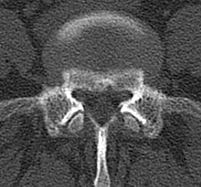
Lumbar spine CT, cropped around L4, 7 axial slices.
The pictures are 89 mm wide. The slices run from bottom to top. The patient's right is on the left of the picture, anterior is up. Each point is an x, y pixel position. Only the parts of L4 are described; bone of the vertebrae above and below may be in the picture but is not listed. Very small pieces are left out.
Image 1, axial, parts of L4: vertebral body of L4 at (72, 27); right inferior articular process of L4 at (76, 124); left inferior articular process of L4 at (130, 123).
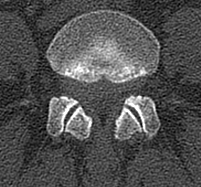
Image 2, axial, parts of L4: vertebral body of L4 at (104, 43); right lamina of L4 at (84, 130); left lamina of L4 at (123, 131); right inferior articular process of L4 at (74, 120); left inferior articular process of L4 at (133, 122).
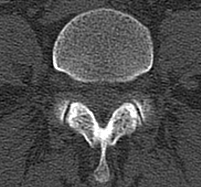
Image 3, axial, parts of L4: vertebral body of L4 at (101, 45); right lamina of L4 at (83, 121); left lamina of L4 at (122, 122); left inferior articular process of L4 at (134, 110); spinous process of L4 at (101, 174).
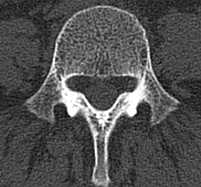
Image 4, axial, parts of L4: vertebral body of L4 at (102, 41); right pedicle of L4 at (54, 83); left pedicle of L4 at (147, 83); right transverse process of L4 at (32, 104); left transverse process of L4 at (169, 102); right lamina and pars region of L4 at (75, 104); left lamina and pars region of L4 at (125, 104); spinous process of L4 at (100, 176).
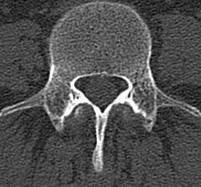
Image 5, axial, parts of L4: vertebral body of L4 at (104, 38); right pedicle of L4 at (57, 83); left pedicle of L4 at (143, 83); right transverse process of L4 at (38, 100); left transverse process of L4 at (164, 100); right lamina and pars region of L4 at (58, 107); left lamina and pars region of L4 at (145, 105); spinous process of L4 at (97, 157).
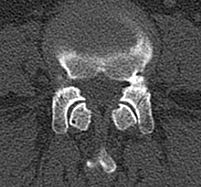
Image 6, axial, parts of L4: vertebral body of L4 at (120, 65); left pedicle of L4 at (138, 82); right superior articular process of L4 at (62, 101); left superior articular process of L4 at (141, 102).
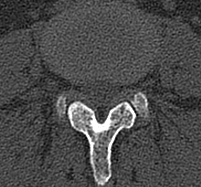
Image 7, axial, parts of L4: right superior articular process of L4 at (61, 104); left superior articular process of L4 at (140, 101).
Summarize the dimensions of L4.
Summary: On image 5 the right pedicle is about 13 mm wide and the left pedicle about 13 mm. The interpedicular distance on image 5 is about 23 mm. Midline anteroposterior diameter of the bony canal: about 14 mm. The body is about 46 mm wide and 33 mm deep at mid-height.